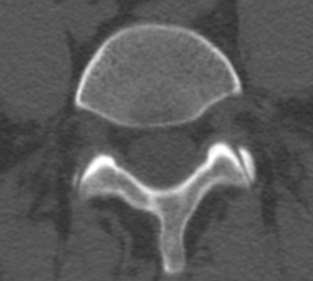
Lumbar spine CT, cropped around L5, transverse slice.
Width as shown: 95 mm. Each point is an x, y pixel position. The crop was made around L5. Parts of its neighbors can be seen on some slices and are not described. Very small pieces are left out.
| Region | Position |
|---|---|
| vertebral body of L5 | (148, 75) |
| right lamina of L5 | (108, 178) |
| left lamina of L5 | (186, 196) |
| right inferior articular process of L5 | (85, 188) |
| left inferior articular process of L5 | (233, 172) |
| spinous process of L5 | (170, 241) |
Of L5, the slice shows the vertebral body, both laminae, both inferior articular processes and the spinous process.